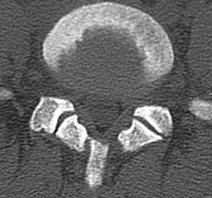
CT close-up of L4, transverse slice.
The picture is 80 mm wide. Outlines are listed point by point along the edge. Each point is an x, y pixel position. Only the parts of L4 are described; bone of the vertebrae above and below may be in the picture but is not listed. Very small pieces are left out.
Parts of L4 on this slice: the vertebral body, both laminae, both inferior articular processes and the spinous process.
Position of the vertebral body of L4: outline 95,3 124,4 149,14 171,40 172,69 147,80 133,46 108,33 82,40 70,56 59,60 56,70 50,69 43,60 42,44 54,25 68,12.
Position of the right lamina of L4: outline 77,120 85,125 88,135 100,139 99,153 89,154 90,143 88,139 82,151 70,150 61,140 73,130.
The left lamina of L4 appears in 2 pieces: outline 100,140 104,144 109,145 108,154 99,153; outline 131,127 137,136 148,144 126,152 120,147 117,134.
Position of the right inferior articular process of L4: outline 74,114 78,118 73,131 64,139 57,139 55,132 58,126 64,118.
Left inferior articular process of L4: outline 133,118 139,119 151,130 161,135 162,140 151,144 145,143 136,136 130,127.
The spinous process of L4 is at outline 91,153 106,153 111,157 106,165 102,183 97,188 86,188 84,183 84,174 88,170 86,157.